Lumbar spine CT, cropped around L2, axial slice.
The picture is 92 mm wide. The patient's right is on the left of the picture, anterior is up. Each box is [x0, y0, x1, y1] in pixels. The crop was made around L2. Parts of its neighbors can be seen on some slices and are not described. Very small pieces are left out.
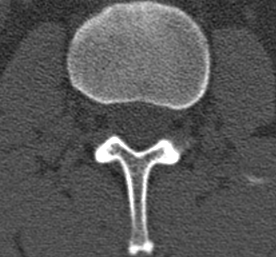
The slice cuts L2 through the vertebral body, both laminae and the spinous process.
Position of the vertebral body of L2: box [65, 0, 211, 111].
Right lamina of L2: box [93, 135, 139, 176].
Left lamina of L2: box [139, 137, 182, 175].
Position of the spinous process of L2: box [124, 175, 155, 256].